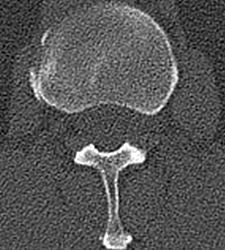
CT close-up of L1, axial slice.
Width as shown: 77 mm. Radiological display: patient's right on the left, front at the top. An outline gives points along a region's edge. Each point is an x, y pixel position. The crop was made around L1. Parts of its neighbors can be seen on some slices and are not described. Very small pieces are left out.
Of L1, the slice shows the vertebral body, both laminae and the spinous process.
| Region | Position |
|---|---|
| vertebral body of L1 | outline 110,1 148,11 169,34 180,84 168,106 154,117 114,107 69,116 37,104 27,71 41,54 42,33 |
| right lamina of L1 | outline 86,144 95,144 103,151 112,150 112,173 100,174 94,168 72,161 74,152 |
| left lamina of L1 | outline 127,141 146,151 146,161 132,165 120,174 112,173 112,150 |
| spinous process of L1 | outline 101,173 118,173 120,176 120,216 123,228 133,236 126,249 106,249 99,240 106,219 |